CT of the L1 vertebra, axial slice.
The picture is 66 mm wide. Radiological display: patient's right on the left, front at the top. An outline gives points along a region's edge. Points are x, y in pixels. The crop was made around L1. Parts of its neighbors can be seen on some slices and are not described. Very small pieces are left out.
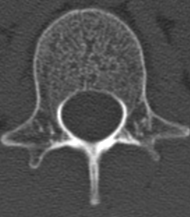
Findings: The slice cuts L1 through the vertebral body, both pedicles, both transverse processes, the right superior articular process, both laminae with the pars regions and the spinous process. On this slice the right pedicle is about 10 mm wide and the left pedicle about 10 mm. On this slice the pedicles lie about 20 mm apart.
Position of the vertebral body of L1: outline 86,7 112,11 135,30 145,52 146,92 116,101 81,93 46,108 37,102 32,77 37,39 63,12.
Position of the right pedicle of L1: outline 36,101 47,107 66,103 63,117 45,118 26,123 36,105.
Left pedicle of L1: outline 143,92 146,92 152,108 159,118 122,117 121,109 116,100 132,99.
Right transverse process of L1: outline 25,122 26,147 2,146 0,144 2,133 10,131.
Position of the left transverse process of L1: outline 159,117 189,126 189,136 188,138 163,139.
The right superior articular process of L1 is at outline 42,158 44,159 39,168 31,169 29,167 29,162.
Position of the right lamina and pars region of L1: outline 50,117 63,117 66,125 76,135 93,141 95,159 87,159 80,151 62,148 52,151 45,158 29,162 30,153 25,141 26,123.
Position of the left lamina and pars region of L1: outline 121,117 158,117 163,139 156,147 159,158 134,146 117,145 95,159 93,141 111,132.
Position of the spinous process of L1: outline 87,159 101,159 100,203 96,206 90,204.